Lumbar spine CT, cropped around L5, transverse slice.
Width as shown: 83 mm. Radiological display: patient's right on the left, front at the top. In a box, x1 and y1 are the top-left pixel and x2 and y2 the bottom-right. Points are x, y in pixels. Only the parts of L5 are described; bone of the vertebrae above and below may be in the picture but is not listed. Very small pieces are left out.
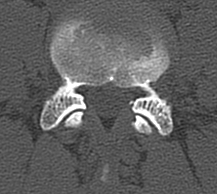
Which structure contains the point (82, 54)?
The vertebral body of L5.
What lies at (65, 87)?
The right pedicle of L5.
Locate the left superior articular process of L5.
Box x1=128 y1=96 x2=175 y2=136.